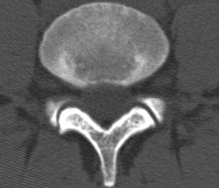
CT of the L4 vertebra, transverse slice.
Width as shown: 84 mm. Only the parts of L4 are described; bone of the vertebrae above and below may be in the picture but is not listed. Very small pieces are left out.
Parts of L4 on this slice: the vertebral body, both laminae, both inferior articular processes and the spinous process.